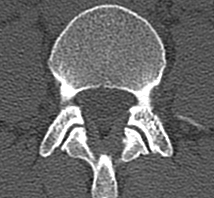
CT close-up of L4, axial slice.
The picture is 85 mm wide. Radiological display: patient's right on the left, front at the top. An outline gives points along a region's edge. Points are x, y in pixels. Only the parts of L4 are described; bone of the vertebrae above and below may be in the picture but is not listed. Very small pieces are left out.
Vertebral body of L4: outline 105,1 137,10 161,34 168,64 156,90 78,91 46,67 61,28 79,11.
The right pedicle of L4 is at outline 59,81 81,90 73,97 72,103 60,103.
Left pedicle of L4: outline 135,91 150,91 149,98 152,105 138,104 136,98 129,92.
Position of the left transverse process of L4: outline 174,115 189,116 197,123 204,126 203,129 197,128 184,121 173,118.
The right superior articular process of L4 is at outline 72,104 81,108 85,124 74,124 68,130 60,148 48,157 39,156 38,145 49,125 60,111.
Position of the left superior articular process of L4: outline 133,105 154,112 161,119 165,132 171,139 174,156 165,157 158,153 154,154 142,131 132,125 127,125 129,118 127,110.
Parts of L4 on this slice: the vertebral body, both pedicles, the left transverse process and both superior articular processes.